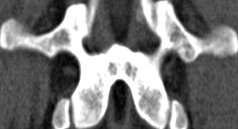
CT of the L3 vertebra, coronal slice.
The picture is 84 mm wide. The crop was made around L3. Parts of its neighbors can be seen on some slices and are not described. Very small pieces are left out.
Of L3, the slice shows both transverse processes, both superior articular processes, both laminae with the pars regions and both inferior articular processes.